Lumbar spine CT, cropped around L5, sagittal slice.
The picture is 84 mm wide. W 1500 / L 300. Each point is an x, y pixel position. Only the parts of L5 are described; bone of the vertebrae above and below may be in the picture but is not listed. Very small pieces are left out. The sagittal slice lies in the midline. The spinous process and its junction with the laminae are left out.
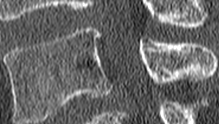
Parts of L5 on this slice: the vertebral body. Midline anteroposterior diameter of the bony canal: about 13 mm.
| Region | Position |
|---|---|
| vertebral body of L5 | (44, 76) |